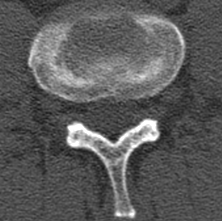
CT close-up of L4, transverse slice.
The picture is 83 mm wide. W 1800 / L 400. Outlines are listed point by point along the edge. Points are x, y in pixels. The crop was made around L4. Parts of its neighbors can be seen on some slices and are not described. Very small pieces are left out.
Of L4, the slice shows the vertebral body, both laminae and the spinous process.
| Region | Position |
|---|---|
| vertebral body of L4 | outline 129,13 161,13 185,33 186,64 169,87 141,101 88,105 39,89 26,57 43,25 75,18 73,41 80,51 74,52 86,55 77,57 86,60 113,51 139,53 142,42; outline 98,12 104,12 106,14 113,13 121,16 111,17 103,21 88,22 84,21 85,17 84,14 95,14 |
| right lamina of L4 | outline 76,121 83,122 92,130 98,131 110,140 115,141 117,157 99,158 87,150 69,148 65,144 66,127 68,123 |
| left lamina of L4 | outline 144,118 157,119 160,139 156,143 144,144 130,157 117,157 115,141 118,136 |
| spinous process of L4 | outline 128,156 130,157 127,168 127,185 131,201 136,208 136,217 135,219 119,219 114,216 113,196 106,170 100,157 |